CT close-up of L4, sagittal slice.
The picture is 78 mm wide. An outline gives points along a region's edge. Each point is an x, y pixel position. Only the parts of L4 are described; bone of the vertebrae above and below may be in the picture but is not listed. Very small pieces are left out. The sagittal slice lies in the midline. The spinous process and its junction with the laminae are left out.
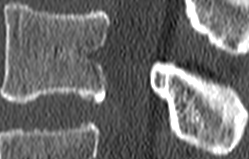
Findings: Of L4, the slice shows the vertebral body. Body height: about 32 mm anterior, 25 mm central, 30 mm posterior. The bony canal measures about 15 mm from front to back in the midline.
Position of the vertebral body of L4: outline (4, 2) (26, 2) (49, 15) (106, 11) (111, 25) (103, 50) (85, 52) (103, 63) (103, 104) (78, 94) (42, 94) (31, 104) (1, 97).